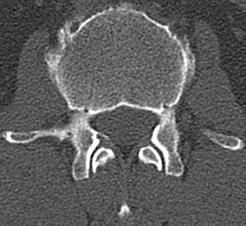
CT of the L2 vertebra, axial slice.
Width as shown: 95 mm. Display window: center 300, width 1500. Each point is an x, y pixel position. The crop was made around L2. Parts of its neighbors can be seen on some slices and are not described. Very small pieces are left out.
The slice cuts L2 through the vertebral body, both pedicles, both transverse processes, both superior articular processes and both laminae with the pars regions.
Position of the vertebral body of L2: (119, 56).
Right pedicle of L2: (80, 118).
The left pedicle of L2 is at (168, 117).
The right transverse process of L2 is at (13, 137).
Left transverse process of L2: (229, 142).
Right superior articular process of L2: (88, 139).
Left superior articular process of L2: (164, 137).
Position of the right lamina and pars region of L2: (70, 134).
Left lamina and pars region of L2: (173, 125).